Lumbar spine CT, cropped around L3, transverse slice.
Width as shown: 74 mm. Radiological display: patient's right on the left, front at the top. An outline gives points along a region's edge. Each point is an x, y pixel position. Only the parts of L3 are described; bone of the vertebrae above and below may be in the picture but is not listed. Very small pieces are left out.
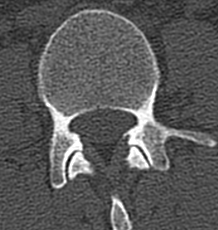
- The slice cuts L3 through the vertebral body, both pedicles, the left transverse process, both superior articular processes and the left lamina and pars region.
Vertebral body of L3: outline 84,8 114,10 145,33 162,71 153,104 72,120 45,107 36,91 38,56 51,33.
Right pedicle of L3: outline 52,115 72,118 69,130 53,131.
Left pedicle of L3: outline 154,103 154,115 157,121 138,122 130,112.
The left transverse process of L3 is at outline 166,128 199,131 210,135 216,145 207,147 181,138 170,137.
Right superior articular process of L3: outline 66,132 76,132 80,136 83,148 75,152 68,161 67,185 61,189 53,189 48,172 50,146 56,135.
The left superior articular process of L3 is at outline 137,124 146,125 165,137 166,151 171,165 168,171 161,172 148,168 143,152 138,147 128,144 128,132.
Left lamina and pars region of L3: outline 148,121 158,121 166,126 170,137 167,140 153,129 145,125 136,125 138,122.